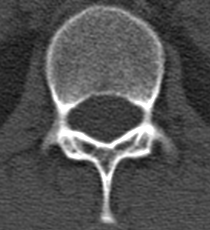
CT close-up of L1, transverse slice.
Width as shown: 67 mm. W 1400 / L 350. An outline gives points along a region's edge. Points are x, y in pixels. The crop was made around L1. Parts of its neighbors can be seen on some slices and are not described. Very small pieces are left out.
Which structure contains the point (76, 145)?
The right lamina and pars region of L1.
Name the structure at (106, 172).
The spinous process of L1.
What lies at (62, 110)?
The right pedicle of L1.
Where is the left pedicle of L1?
Outline 151,101 154,102 151,113 152,123 142,123 144,119 144,113 139,107 136,105 148,103.